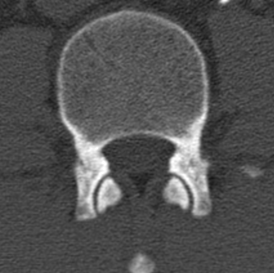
CT close-up of L3, transverse slice.
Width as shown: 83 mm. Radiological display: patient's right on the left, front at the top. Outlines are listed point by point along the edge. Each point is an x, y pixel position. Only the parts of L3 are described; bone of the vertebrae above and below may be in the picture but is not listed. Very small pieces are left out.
Of L3, the slice shows the vertebral body, both pedicles, the left transverse process, both superior articular processes and both laminae with the pars regions. Width of the right pedicle on this slice: about 9 mm.
{"vertebral body of L3": "outline (119, 9) (169, 17) (197, 39) (212, 88) (204, 129) (169, 142) (139, 136) (111, 143) (79, 141) (61, 125) (54, 83) (60, 50) (81, 26)", "right pedicle of L3": "outline (73, 137) (80, 140) (110, 142) (101, 155) (83, 155) (76, 152)", "left pedicle of L3": "outline (199, 129) (203, 129) (202, 146) (196, 151) (176, 149) (169, 142) (172, 137)", "left transverse process of L3": "outline (242, 165) (252, 165) (260, 168) (262, 170) (262, 175) (259, 177) (250, 177) (240, 168)", "right superior articular process of L3": "outline (98, 162) (110, 166) (110, 173) (100, 183) (95, 194) (98, 216) (88, 221) (76, 221) (75, 172) (82, 165)", "left superior articular process of L3": "outline (173, 156) (203, 164) (213, 199) (213, 210) (209, 216) (196, 218) (191, 214) (192, 200) (188, 188) (168, 171) (169, 160)", "right lamina and pars region of L3": "outline (76, 152) (84, 155) (103, 153) (109, 159) (110, 166) (99, 162) (87, 164) (79, 167) (74, 173)", "left lamina and pars region of L3": "outline (175, 148) (195, 151) (200, 149) (211, 163) (207, 173) (200, 163) (190, 162) (176, 156) (172, 157) (169, 160)"}